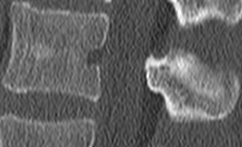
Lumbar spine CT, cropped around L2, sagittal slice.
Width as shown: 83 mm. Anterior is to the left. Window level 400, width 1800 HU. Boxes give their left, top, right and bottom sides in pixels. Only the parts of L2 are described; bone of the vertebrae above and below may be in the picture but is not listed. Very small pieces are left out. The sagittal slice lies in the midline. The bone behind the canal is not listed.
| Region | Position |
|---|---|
| vertebral body of L2 | box left=1, top=2, right=111, bottom=102 |
The slice cuts L2 through the vertebral body. The body is about 32 mm high at the front, 28 mm centrally and 31 mm at the back.